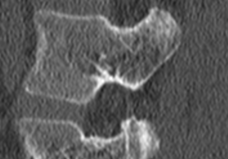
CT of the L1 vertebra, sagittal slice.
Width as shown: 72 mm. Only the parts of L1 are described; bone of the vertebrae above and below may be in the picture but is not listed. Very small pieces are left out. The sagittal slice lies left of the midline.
The slice cuts L1 through the vertebral body, the left pedicle, the left superior articular process and the left lamina and pars region.